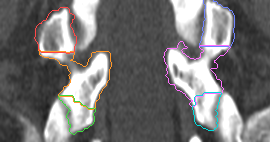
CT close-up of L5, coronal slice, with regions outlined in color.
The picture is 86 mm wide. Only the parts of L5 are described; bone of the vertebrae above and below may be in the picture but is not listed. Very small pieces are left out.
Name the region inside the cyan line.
The left inferior articular process of L5.
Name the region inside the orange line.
The right lamina and pars region of L5.
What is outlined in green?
The right inferior articular process of L5.
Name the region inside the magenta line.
The left lamina and pars region of L5.
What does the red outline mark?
The right superior articular process of L5.
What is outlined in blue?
The left superior articular process of L5.